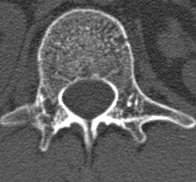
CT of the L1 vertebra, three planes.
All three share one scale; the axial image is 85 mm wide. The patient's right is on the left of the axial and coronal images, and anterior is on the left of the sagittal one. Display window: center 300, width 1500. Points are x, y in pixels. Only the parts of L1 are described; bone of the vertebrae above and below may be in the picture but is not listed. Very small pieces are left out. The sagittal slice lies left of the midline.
Image 1, axial, parts of L1: vertebral body of L1 at (81, 44); right pedicle of L1 at (44, 94); left pedicle of L1 at (131, 92); right transverse process of L1 at (25, 113); left transverse process of L1 at (163, 112); right superior articular process of L1 at (46, 136); left superior articular process of L1 at (138, 138); right lamina and pars region of L1 at (55, 116); left lamina and pars region of L1 at (123, 114); spinous process of L1 at (88, 138).
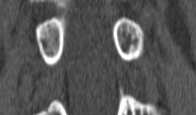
Image 2, coronal, parts of L1: vertebral body of L1 at (58, 23); right pedicle of L1 at (51, 44); left pedicle of L1 at (128, 36).
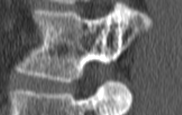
Image 3, sagittal, parts of L1: vertebral body of L1 at (58, 58); left pedicle of L1 at (92, 32); left superior articular process of L1 at (132, 23); left lamina and pars region of L1 at (113, 44).
On image 1 the right pedicle is about 11 mm wide and the left pedicle about 12 mm. The interpedicular distance on image 1 is about 22 mm. The bony canal measures about 15 mm from front to back in the midline.